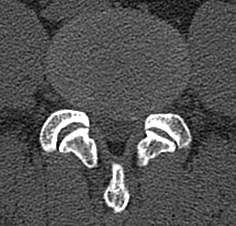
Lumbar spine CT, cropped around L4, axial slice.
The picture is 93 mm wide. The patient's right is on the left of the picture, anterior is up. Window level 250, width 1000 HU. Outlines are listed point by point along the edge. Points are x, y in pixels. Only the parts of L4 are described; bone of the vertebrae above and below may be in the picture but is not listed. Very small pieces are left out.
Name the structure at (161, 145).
The left inferior articular process of L4.
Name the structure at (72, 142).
The right inferior articular process of L4.
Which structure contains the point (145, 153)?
The left lamina of L4.
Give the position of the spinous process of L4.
Outline 121,173 125,176 126,185 130,192 130,202 123,212 116,213 105,204 103,193 111,180 112,174.
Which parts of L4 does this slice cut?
Both laminae, both inferior articular processes and the spinous process.